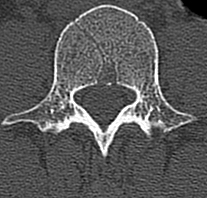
CT of the L4 vertebra, axial slice.
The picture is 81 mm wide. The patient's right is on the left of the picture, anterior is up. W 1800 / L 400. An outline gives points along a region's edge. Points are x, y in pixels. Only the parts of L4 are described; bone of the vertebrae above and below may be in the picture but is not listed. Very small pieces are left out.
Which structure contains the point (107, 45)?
The vertebral body of L4.
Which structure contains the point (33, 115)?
The right transverse process of L4.
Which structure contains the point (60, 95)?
The right pedicle of L4.
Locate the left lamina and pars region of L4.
Outline 126,106 165,108 169,127 172,131 164,134 157,129 150,129 146,133 133,123 124,124 119,129 112,143 106,143 106,126.
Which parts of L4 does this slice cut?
The vertebral body, both pedicles, both transverse processes, both laminae with the pars regions and the spinous process.
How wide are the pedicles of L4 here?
Widths on this slice: right pedicle about 10 mm, left pedicle about 11 mm.